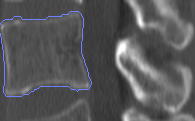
CT of the L4 vertebra, sagittal slice, with outlines drawn in.
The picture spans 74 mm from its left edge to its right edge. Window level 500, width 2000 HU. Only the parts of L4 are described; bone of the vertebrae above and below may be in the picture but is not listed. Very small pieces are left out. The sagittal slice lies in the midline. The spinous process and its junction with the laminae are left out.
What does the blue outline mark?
The vertebral body of L4.